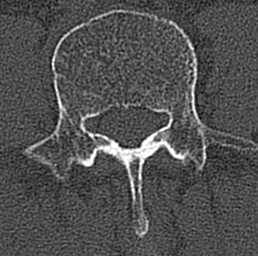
Lumbar spine CT, cropped around L4, transverse slice.
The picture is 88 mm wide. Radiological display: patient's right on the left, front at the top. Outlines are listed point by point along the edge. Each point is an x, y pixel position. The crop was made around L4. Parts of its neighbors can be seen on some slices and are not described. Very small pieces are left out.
The slice cuts L4 through the vertebral body, both pedicles, both transverse processes, both laminae with the pars regions and the spinous process. On this slice the pedicles lie about 27 mm apart.
{"vertebral body of L4": "outline (113, 7) (153, 12) (186, 31) (198, 60) (196, 94) (164, 112) (89, 119) (57, 107) (50, 65) (55, 45) (75, 24)", "right pedicle of L4": "outline (57, 107) (88, 117) (87, 127) (93, 134) (50, 138) (57, 119)", "left pedicle of L4": "outline (194, 93) (197, 111) (203, 122) (200, 129) (166, 128) (168, 117) (163, 112) (177, 107)", "right transverse process of L4": "outline (48, 136) (51, 138) (51, 151) (45, 160) (31, 160) (22, 154) (24, 148)", "left transverse process of L4": "outline (202, 123) (220, 131) (251, 138) (257, 143) (257, 151) (241, 151) (209, 145) (201, 134)", "right lamina and pars region of L4": "outline (93, 133) (106, 134) (124, 147) (131, 147) (133, 178) (128, 178) (121, 164) (109, 155) (100, 155) (90, 168) (75, 167) (64, 181) (55, 179) (42, 164) (50, 153) (51, 138)", "left lamina and pars region of L4": "outline (164, 127) (199, 128) (209, 146) (205, 167) (199, 171) (189, 159) (186, 164) (161, 150) (147, 160) (143, 172) (133, 178) (131, 147) (137, 146) (146, 136)", "spinous process of L4": "outline (141, 173) (144, 182) (144, 206) (150, 220) (150, 232) (144, 238) (136, 236) (133, 232) (133, 211) (128, 185) (129, 178) (134, 178)"}